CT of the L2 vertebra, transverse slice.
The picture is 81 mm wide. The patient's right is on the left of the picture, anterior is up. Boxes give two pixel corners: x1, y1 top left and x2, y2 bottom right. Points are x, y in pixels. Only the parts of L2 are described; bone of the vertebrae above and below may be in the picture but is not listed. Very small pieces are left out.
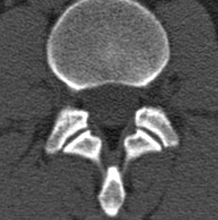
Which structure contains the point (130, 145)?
The left lamina of L2.
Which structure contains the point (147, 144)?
The left inferior articular process of L2.
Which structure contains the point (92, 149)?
The right lamina of L2.
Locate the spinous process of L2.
Box x1=98 y1=169 x2=126 y2=218.
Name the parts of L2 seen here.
Both laminae, both inferior articular processes and the spinous process.